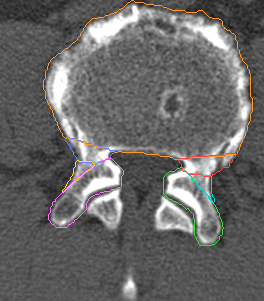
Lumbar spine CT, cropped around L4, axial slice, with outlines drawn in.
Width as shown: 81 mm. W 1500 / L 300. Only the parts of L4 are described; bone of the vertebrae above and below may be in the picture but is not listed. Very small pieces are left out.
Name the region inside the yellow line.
The right lamina and pars region of L4.
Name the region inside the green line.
The left superior articular process of L4.
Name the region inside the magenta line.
The right superior articular process of L4.
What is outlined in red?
The left pedicle of L4.
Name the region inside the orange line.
The vertebral body of L4.
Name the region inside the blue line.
The right pedicle of L4.
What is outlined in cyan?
The left lamina and pars region of L4.